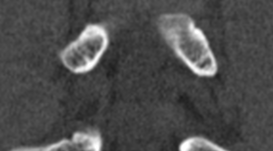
CT close-up of L4, coronal slice.
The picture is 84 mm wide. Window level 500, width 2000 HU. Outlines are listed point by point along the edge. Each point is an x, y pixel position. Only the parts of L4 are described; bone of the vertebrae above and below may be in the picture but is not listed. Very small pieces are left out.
Vertebral body of L4, in 2 parts: outline (113, 15) (122, 18) (126, 17) (127, 21) (114, 31) (106, 21); outline (161, 13) (188, 13) (198, 26) (176, 39) (173, 51) (153, 27) (153, 19).
The right pedicle of L4 is at outline (106, 21) (112, 27) (111, 42) (96, 68) (80, 75) (67, 72) (58, 59) (60, 50) (85, 25).
Left pedicle of L4: outline (196, 26) (204, 29) (219, 62) (219, 73) (210, 79) (192, 74) (173, 52) (175, 39).
Findings: The slice cuts L4 through the vertebral body and both pedicles. Widths on this slice: right pedicle about 12 mm, left pedicle about 12 mm. On this slice the pedicles lie about 22 mm apart.